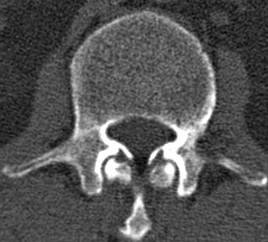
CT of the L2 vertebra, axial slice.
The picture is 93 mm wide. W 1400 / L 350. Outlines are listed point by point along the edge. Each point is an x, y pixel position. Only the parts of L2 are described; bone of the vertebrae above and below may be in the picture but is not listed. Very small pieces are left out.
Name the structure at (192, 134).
The left pedicle of L2.
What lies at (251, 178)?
The left transverse process of L2.
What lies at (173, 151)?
The left superior articular process of L2.
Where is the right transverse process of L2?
Outline (73, 133) (76, 157) (70, 164) (48, 165) (14, 178) (1, 172) (4, 165) (20, 164) (60, 146).
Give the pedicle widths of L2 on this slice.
On this slice the right pedicle is about 11 mm wide and the left pedicle about 8 mm.